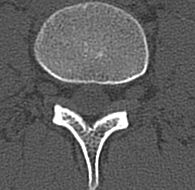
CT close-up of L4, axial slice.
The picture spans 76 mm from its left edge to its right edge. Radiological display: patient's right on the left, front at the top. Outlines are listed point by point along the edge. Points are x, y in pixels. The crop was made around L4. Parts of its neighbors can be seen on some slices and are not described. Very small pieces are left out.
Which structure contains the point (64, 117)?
The right lamina of L4.
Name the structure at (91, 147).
The spinous process of L4.
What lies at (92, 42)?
The vertebral body of L4.
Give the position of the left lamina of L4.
Outline 119,110 127,113 128,127 113,133 108,138 93,138 93,123.
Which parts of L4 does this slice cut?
The vertebral body, both laminae and the spinous process.